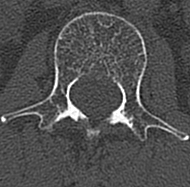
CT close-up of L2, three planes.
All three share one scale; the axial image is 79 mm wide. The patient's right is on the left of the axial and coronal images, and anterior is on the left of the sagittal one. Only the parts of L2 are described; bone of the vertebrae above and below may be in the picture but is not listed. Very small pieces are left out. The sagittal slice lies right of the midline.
Image 1, axial, parts of L2: the vertebral body, both pedicles, both transverse processes, both superior articular processes and both laminae with the pars regions.
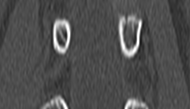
Image 2, coronal, parts of L2: the vertebral body and both pedicles.
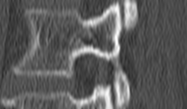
Image 3, sagittal, parts of L2: the vertebral body, the right pedicle, the right superior articular process, the right lamina and pars region and the right inferior articular process.
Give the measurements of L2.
Summary: Widths on image 1: right pedicle about 6 mm, left pedicle about 8 mm. The interpedicular distance on image 1 is about 21 mm.